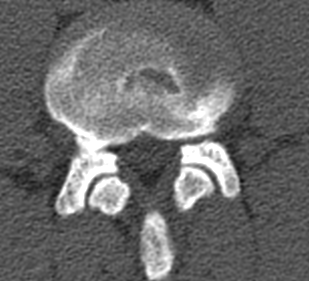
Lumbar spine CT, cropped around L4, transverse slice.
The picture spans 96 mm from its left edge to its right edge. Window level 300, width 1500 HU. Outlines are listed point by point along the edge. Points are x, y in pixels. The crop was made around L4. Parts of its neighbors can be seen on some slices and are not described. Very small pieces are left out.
Parts of L4 on this slice: the vertebral body, the right pedicle and both superior articular processes.
Position of the vertebral body of L4: outline 100,24 169,40 191,94 200,95 216,81 235,86 242,93 219,130 182,141 148,134 124,147 97,147 55,123 44,108 44,72 70,38.
Right pedicle of L4: outline 72,133 92,145 109,147 109,150 75,157 74,151 78,147 72,142.
The right superior articular process of L4 is at outline 109,150 119,154 118,173 98,177 92,183 86,197 86,211 76,213 76,217 58,217 52,206 72,161 88,153.
The left superior articular process of L4 is at outline 206,136 218,138 227,147 237,167 242,189 233,201 223,197 215,176 206,167 181,167 177,161 177,147 181,143 198,142.